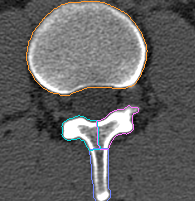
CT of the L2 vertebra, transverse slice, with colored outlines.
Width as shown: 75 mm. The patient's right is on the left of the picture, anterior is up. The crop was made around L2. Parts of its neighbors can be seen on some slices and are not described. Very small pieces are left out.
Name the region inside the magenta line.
The left lamina of L2.
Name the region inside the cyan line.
The right lamina of L2.
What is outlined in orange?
The vertebral body of L2.
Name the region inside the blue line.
The spinous process of L2.